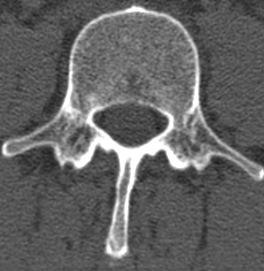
Lumbar spine CT, cropped around L4, axial slice.
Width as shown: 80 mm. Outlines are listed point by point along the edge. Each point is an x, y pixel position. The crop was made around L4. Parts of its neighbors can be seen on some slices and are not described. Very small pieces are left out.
Parts of L4 on this slice: the vertebral body, both pedicles, both transverse processes, both laminae with the pars regions and the spinous process. On this slice the right pedicle is about 10 mm wide and the left pedicle about 11 mm. On this slice the pedicles lie about 22 mm apart.
{"vertebral body of L4": "outline (131, 2) (188, 25) (201, 51) (201, 103) (166, 114) (136, 105) (97, 111) (64, 92) (77, 30)", "right pedicle of L4": "outline (67, 93) (100, 111) (93, 116) (98, 128) (55, 128) (53, 120)", "left pedicle of L4": "outline (194, 102) (201, 103) (209, 136) (163, 134) (168, 122) (162, 113)", "right transverse process of L4": "outline (51, 120) (54, 130) (48, 147) (30, 150) (13, 158) (1, 155) (0, 147) (5, 140) (26, 134)", "left transverse process of L4": "outline (211, 130) (234, 148) (262, 165) (263, 179) (254, 181) (231, 163) (213, 158) (209, 136)", "right lamina and pars region of L4": "outline (100, 128) (119, 142) (129, 145) (126, 178) (118, 179) (118, 160) (113, 153) (99, 149) (89, 166) (75, 170) (69, 164) (60, 168) (48, 147) (54, 129)", "left lamina and pars region of L4": "outline (161, 132) (179, 136) (209, 136) (213, 158) (211, 164) (202, 173) (194, 169) (177, 171) (168, 165) (160, 152) (142, 160) (136, 180) (126, 178) (129, 145) (141, 144)", "spinous process of L4": "outline (120, 178) (136, 180) (130, 204) (130, 254) (126, 258) (113, 261) (110, 265) (110, 259) (105, 255) (104, 239) (113, 208) (116, 182)"}